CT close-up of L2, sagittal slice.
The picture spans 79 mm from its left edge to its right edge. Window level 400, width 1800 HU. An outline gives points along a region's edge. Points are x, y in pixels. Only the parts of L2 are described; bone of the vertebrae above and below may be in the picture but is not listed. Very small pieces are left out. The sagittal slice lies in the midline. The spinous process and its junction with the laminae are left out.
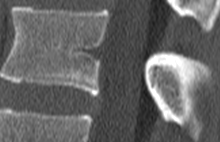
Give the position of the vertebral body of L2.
Outline 16,5 42,10 108,7 111,21 95,52 101,62 100,96 67,85 1,79 13,42 11,7.
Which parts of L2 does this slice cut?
The vertebral body.
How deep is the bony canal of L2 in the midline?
Midline anteroposterior diameter of the bony canal: about 16 mm.